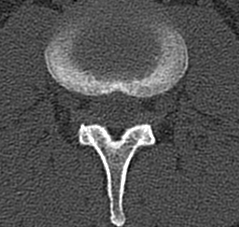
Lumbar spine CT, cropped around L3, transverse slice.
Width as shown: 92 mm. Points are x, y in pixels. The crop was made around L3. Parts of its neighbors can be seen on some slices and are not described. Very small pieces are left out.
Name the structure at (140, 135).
The left lamina of L3.
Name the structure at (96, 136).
The right lamina of L3.
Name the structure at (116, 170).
The spinous process of L3.
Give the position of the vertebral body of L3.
(170, 62).
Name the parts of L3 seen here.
The vertebral body, both laminae and the spinous process.